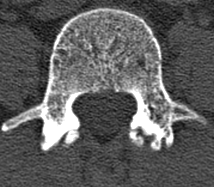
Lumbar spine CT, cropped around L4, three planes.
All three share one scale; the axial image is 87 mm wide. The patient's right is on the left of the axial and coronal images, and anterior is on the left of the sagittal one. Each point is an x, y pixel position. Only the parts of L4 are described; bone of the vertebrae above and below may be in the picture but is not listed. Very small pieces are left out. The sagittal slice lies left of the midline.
Image 1, axial, parts of L4: vertebral body of L4 at (105, 48); right pedicle of L4 at (54, 98); left pedicle of L4 at (158, 95); right transverse process of L4 at (31, 114); left transverse process of L4 at (180, 112); right superior articular process of L4 at (61, 124); left superior articular process of L4 at (151, 125); right lamina and pars region of L4 at (47, 114); left lamina and pars region of L4 at (164, 113).
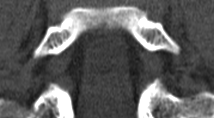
Image 2, coronal, parts of L4: vertebral body of L4 at (78, 19); right pedicle of L4 at (58, 38); left pedicle of L4 at (151, 35).
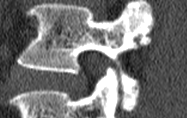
Image 3, sagittal, parts of L4: vertebral body of L4 at (61, 28); left pedicle of L4 at (96, 38); left superior articular process of L4 at (136, 20); left lamina and pars region of L4 at (115, 48); left inferior articular process of L4 at (130, 90).
Summary: On image 1 the right pedicle is about 12 mm wide and the left pedicle about 14 mm. The interpedicular distance on image 1 is about 26 mm.